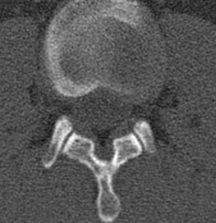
CT of the L2 vertebra, transverse slice.
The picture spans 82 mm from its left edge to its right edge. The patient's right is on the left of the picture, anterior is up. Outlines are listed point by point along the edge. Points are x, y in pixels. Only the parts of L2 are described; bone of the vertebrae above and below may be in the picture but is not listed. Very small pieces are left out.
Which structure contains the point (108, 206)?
The spinous process of L2.
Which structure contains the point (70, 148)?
The right inferior articular process of L2.
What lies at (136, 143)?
The left inferior articular process of L2.
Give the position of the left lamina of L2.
Outline (123, 134) (129, 134) (137, 157) (120, 168) (106, 168) (106, 161) (111, 159) (114, 153) (111, 147) (113, 139).
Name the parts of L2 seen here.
Both laminae, both inferior articular processes and the spinous process.